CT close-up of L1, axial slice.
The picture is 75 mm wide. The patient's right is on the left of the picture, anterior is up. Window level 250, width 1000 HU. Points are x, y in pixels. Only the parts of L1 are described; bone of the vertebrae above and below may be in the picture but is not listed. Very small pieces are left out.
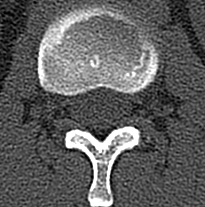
Parts of L1 on this slice: the vertebral body, both laminae and the spinous process.
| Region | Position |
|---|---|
| vertebral body of L1 | (73, 57) |
| right lamina of L1 | (75, 138) |
| left lamina of L1 | (127, 137) |
| spinous process of L1 | (100, 194) |